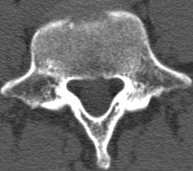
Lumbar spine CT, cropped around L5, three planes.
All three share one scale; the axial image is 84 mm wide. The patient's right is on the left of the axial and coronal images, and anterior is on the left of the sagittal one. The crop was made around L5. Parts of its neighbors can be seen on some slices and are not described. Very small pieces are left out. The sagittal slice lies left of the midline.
Image 1, axial, parts of L5: the vertebral body, both pedicles, both transverse processes, both laminae with the pars regions and the spinous process.
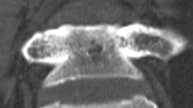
Image 2, coronal, parts of L5: the vertebral body, both pedicles and the left transverse process.
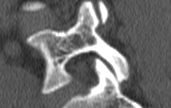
Image 3, sagittal, parts of L5: the vertebral body, the left pedicle, the left superior articular process, the left lamina and pars region and the left inferior articular process.
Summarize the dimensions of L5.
Midline anteroposterior diameter of the bony canal: about 16 mm.